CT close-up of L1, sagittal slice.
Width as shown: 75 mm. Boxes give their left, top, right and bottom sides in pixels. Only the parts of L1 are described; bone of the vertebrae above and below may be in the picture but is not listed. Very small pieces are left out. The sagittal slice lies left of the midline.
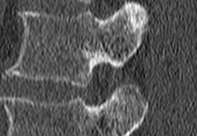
The slice cuts L1 through the vertebral body, the left pedicle, the left superior articular process and the left lamina and pars region.
{"vertebral body of L1": "box left=3, top=10, right=98, bottom=89", "left pedicle of L1": "box left=93, top=18, right=110, bottom=66", "left superior articular process of L1": "box left=116, top=1, right=149, bottom=50", "left lamina and pars region of L1": "box left=107, top=12, right=136, bottom=69"}